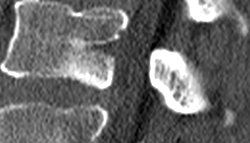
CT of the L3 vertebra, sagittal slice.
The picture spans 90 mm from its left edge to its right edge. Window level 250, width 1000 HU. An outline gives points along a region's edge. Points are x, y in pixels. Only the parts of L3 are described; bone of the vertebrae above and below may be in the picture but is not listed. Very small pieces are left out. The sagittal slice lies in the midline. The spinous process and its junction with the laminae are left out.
The slice cuts L3 through the vertebral body. The body is about 28 mm high at the front, 26 mm centrally and 30 mm at the back.
Vertebral body of L3: outline (17, 0) (55, 0) (75, 10) (120, 7) (128, 13) (129, 27) (112, 46) (115, 69) (110, 88) (97, 89) (68, 77) (17, 78) (2, 72) (15, 25) (13, 2).